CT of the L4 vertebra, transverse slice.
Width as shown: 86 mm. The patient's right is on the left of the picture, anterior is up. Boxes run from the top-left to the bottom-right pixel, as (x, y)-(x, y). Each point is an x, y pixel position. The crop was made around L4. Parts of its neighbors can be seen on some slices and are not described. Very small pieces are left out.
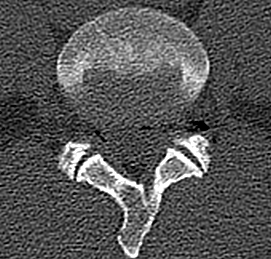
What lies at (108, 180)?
The right lamina of L4.
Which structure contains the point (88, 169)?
The right inferior articular process of L4.
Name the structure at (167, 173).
The left lamina of L4.
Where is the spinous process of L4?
Box (110, 190)-(163, 258).